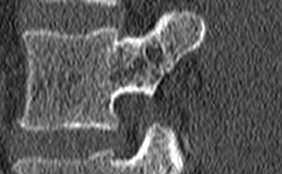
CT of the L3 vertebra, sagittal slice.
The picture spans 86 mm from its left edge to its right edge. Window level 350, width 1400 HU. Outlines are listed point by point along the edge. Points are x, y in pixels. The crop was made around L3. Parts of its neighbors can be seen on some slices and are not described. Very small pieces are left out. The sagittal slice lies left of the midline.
Findings: Of L3, the slice shows the vertebral body, the left pedicle, the left superior articular process and the left lamina and pars region.
Vertebral body of L3: outline 106,25 123,37 115,64 117,129 21,130 22,32.
Left pedicle of L3: outline 126,35 139,36 143,43 143,79 138,94 118,94 115,82 117,52.
Left superior articular process of L3: outline 185,8 203,15 207,35 200,48 183,58 162,51 145,35 161,13.
Left lamina and pars region of L3: outline 143,35 163,51 182,56 178,66 164,79 153,97 140,93 143,78 141,38.